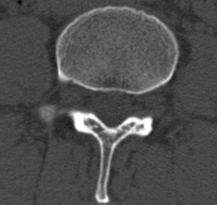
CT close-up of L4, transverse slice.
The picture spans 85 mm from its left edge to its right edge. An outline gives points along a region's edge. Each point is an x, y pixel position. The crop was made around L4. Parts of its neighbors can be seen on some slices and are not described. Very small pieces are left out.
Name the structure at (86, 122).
The right lamina of L4.
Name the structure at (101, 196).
The spinous process of L4.
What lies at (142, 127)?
The left lamina of L4.
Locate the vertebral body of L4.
Outline 106,4 155,13 175,32 180,61 164,88 132,97 87,92 57,79 57,35 75,15.
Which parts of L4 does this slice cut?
The vertebral body, both laminae and the spinous process.